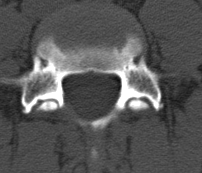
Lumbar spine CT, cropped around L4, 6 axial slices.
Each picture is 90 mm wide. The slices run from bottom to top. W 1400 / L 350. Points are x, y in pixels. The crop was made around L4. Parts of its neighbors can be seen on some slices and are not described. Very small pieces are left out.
Image 1, axial, parts of L4: right inferior articular process of L4 at (47, 106); left inferior articular process of L4 at (136, 104).
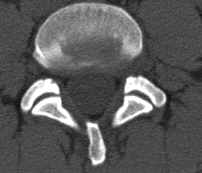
Image 2, axial, parts of L4: vertebral body of L4 at (83, 21); right lamina of L4 at (62, 115); left lamina of L4 at (121, 116); right inferior articular process of L4 at (47, 107); left inferior articular process of L4 at (136, 105); spinous process of L4 at (96, 148).
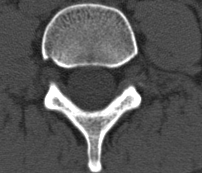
Image 3, axial, parts of L4: vertebral body of L4 at (83, 34); right lamina of L4 at (54, 100); left lamina of L4 at (104, 119); spinous process of L4 at (94, 138).
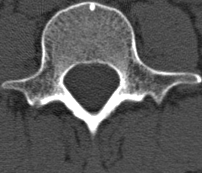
Image 4, axial, parts of L4: vertebral body of L4 at (89, 32); right pedicle of L4 at (47, 72); left pedicle of L4 at (138, 69); right transverse process of L4 at (20, 85); left transverse process of L4 at (168, 79); right lamina and pars region of L4 at (37, 94); left lamina and pars region of L4 at (135, 90).
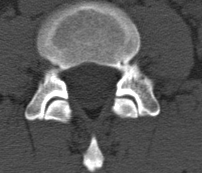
Image 5, axial, parts of L4: vertebral body of L4 at (88, 32); right pedicle of L4 at (52, 74); left pedicle of L4 at (134, 72); right superior articular process of L4 at (35, 110); left superior articular process of L4 at (148, 105); left lamina and pars region of L4 at (149, 83).
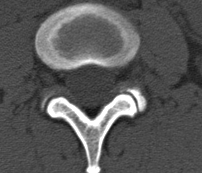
Image 6, axial, parts of L4: right superior articular process of L4 at (45, 98); left superior articular process of L4 at (136, 92).
Summary: Widths on image 4: right pedicle about 12 mm, left pedicle about 13 mm. The interpedicular distance on image 4 is about 24 mm. The bony canal measures about 20 mm from front to back in the midline. The body is about 44 mm wide and 28 mm deep at mid-height.